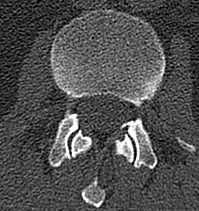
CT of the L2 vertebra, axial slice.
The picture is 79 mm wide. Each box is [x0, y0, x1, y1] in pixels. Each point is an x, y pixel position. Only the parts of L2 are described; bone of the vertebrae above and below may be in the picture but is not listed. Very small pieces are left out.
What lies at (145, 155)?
The left superior articular process of L2.
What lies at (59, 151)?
The right superior articular process of L2.
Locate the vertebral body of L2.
Box [50, 8, 166, 106].
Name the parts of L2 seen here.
The vertebral body, the left transverse process and both superior articular processes.